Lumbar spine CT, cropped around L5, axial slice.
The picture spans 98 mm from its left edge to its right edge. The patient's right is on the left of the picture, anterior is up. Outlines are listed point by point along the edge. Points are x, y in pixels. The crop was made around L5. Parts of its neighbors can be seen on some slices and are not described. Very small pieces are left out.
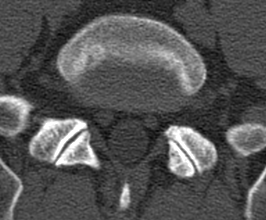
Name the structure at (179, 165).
The left inferior articular process of L5.
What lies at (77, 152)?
The right inferior articular process of L5.
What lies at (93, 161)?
The right lamina of L5.
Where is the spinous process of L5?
Outline (121, 185) (128, 185) (132, 194) (132, 203) (128, 210) (122, 210) (117, 206) (122, 189).